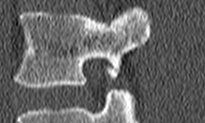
CT close-up of L4, sagittal slice.
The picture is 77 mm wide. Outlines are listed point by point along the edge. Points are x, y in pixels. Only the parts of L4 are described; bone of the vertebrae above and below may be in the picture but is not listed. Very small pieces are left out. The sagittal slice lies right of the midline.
The slice cuts L4 through the vertebral body, the right pedicle, the right superior articular process and the right lamina and pars region.
{"vertebral body of L4": "outline 31,10 79,12 94,18 88,42 90,60 84,67 88,81 85,87 32,90 13,81 24,51 18,16", "right pedicle of L4": "outline 94,20 106,23 106,58 100,61 91,61 88,57 88,41", "right superior articular process of L4": "outline 133,6 143,7 152,18 151,37 142,47 132,44 112,22 119,12", "right lamina and pars region of L4": "outline 112,20 121,32 136,45 123,58 118,79 111,79 106,71 108,65 106,60 106,23"}